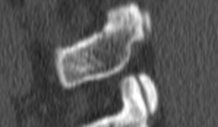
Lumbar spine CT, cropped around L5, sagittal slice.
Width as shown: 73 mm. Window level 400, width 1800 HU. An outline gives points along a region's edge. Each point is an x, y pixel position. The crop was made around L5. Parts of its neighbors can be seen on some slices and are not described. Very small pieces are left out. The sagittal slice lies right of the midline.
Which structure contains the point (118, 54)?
The right lamina and pars region of L5.
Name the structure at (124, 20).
The right superior articular process of L5.
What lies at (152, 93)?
The right inferior articular process of L5.
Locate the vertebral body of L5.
Outline (57, 47) (68, 47) (71, 53) (73, 63) (69, 84) (72, 89) (61, 89) (55, 78) (55, 60) (50, 55).